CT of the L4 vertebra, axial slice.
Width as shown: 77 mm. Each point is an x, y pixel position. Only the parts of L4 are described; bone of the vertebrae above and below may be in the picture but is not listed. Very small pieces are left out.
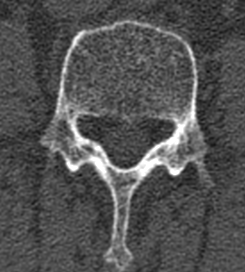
Of L4, the slice shows the vertebral body, both pedicles, both laminae with the pars regions and the spinous process. The interpedicular distance on this slice is about 29 mm.
Vertebral body of L4: (130, 70).
Position of the right pedicle of L4: (64, 124).
Left pedicle of L4: (186, 129).
Position of the right lamina and pars region of L4: (75, 154).
The left lamina and pars region of L4 is at (174, 158).
Position of the spinous process of L4: (118, 253).